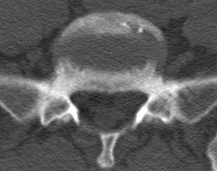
Lumbar spine CT, cropped around L5, 5 axial slices.
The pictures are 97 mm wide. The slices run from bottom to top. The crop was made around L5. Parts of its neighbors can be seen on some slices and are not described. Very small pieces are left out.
Image 1, axial, parts of L5: the vertebral body and the right inferior articular process.
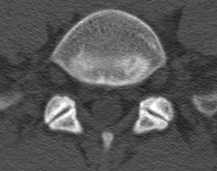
Image 2, axial, parts of L5: the vertebral body, both laminae, both inferior articular processes and the spinous process.
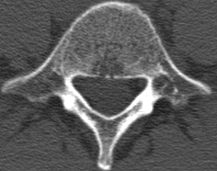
Image 3, axial, parts of L5: the vertebral body, both pedicles, both transverse processes, both laminae with the pars regions and the spinous process.
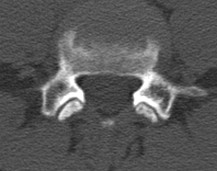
Image 4, axial, parts of L5: the vertebral body, both pedicles, the left transverse process, both superior articular processes and both laminae with the pars regions.
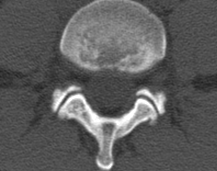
Image 5, axial, parts of L5: both superior articular processes.
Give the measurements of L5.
Summary: The body is about 58 mm wide and 33 mm deep at mid-height.